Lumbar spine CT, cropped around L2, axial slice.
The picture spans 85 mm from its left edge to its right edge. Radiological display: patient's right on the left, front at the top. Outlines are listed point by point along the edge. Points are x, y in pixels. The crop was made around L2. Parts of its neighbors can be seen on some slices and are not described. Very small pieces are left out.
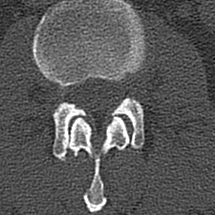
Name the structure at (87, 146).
The right lamina of L2.
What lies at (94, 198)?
The spinous process of L2.
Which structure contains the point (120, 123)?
The left inferior articular process of L2.
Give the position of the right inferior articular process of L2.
Outline 78,117 83,117 86,122 81,139 82,147 75,155 70,151 68,143 71,125.
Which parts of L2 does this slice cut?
Both laminae, both inferior articular processes and the spinous process.